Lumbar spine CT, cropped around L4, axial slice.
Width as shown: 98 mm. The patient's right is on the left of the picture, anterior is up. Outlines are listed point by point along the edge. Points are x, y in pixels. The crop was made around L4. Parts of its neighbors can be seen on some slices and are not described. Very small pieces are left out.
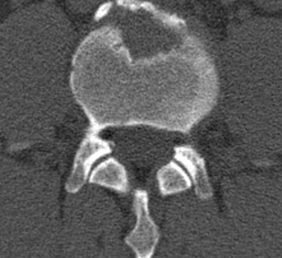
The vertebral body of L4 appears in 2 pieces: outline (120, 0) (148, 1) (182, 16) (209, 47) (222, 90) (213, 111) (193, 129) (107, 128) (75, 103) (71, 56) (91, 30) (121, 29) (135, 55) (167, 50) (175, 42) (144, 10) (124, 10); outline (107, 2) (112, 2) (113, 7) (96, 22) (94, 20) (95, 12).
Position of the right pedicle of L4: outline (85, 115) (106, 125) (107, 129) (100, 136) (84, 136) (84, 129) (88, 124).
Right transverse process of L4: outline (16, 141) (30, 141) (32, 146) (19, 152) (8, 152) (7, 147).
The left transverse process of L4 is at outline (257, 159) (270, 159) (272, 165) (270, 167) (255, 166) (253, 162).
Position of the right superior articular process of L4: outline (87, 136) (100, 136) (113, 140) (115, 146) (111, 154) (102, 158) (93, 167) (89, 173) (88, 184) (82, 191) (78, 194) (68, 194) (64, 189) (64, 183) (70, 171) (76, 148) (80, 141).
The left superior articular process of L4 is at outline (179, 144) (191, 144) (205, 158) (214, 189) (212, 200) (202, 202) (196, 197) (191, 177) (186, 169) (172, 159) (173, 146).
Findings: The slice cuts L4 through the vertebral body, the right pedicle, both transverse processes and both superior articular processes.